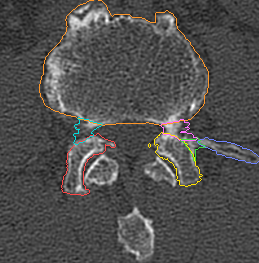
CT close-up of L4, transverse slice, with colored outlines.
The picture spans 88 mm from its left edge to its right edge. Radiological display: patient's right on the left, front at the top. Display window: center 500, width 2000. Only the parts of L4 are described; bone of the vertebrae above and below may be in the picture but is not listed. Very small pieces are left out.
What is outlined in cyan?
The right pedicle of L4.
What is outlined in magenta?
The left pedicle of L4.
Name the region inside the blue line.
The left transverse process of L4.
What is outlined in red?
The right superior articular process of L4.
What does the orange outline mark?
The vertebral body of L4.
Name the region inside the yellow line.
The left superior articular process of L4.
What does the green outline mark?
The left lamina and pars region of L4.